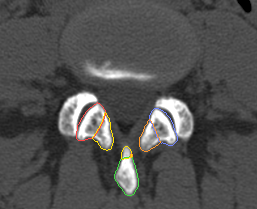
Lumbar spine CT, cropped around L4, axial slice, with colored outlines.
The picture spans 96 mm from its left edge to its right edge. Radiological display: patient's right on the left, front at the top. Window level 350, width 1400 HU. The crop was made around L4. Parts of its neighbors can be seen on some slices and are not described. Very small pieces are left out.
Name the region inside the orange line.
The left lamina of L4.
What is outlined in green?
The spinous process of L4.
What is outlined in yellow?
The right lamina of L4.
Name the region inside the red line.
The right inferior articular process of L4.
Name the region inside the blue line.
The left inferior articular process of L4.